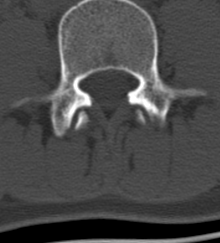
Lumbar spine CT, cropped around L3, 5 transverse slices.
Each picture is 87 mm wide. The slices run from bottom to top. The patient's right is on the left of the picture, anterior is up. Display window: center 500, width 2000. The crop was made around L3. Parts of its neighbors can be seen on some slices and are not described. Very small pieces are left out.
Image 1, axial, parts of L3: the right inferior articular process.
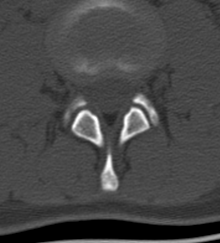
Image 2, axial, parts of L3: both laminae, both inferior articular processes and the spinous process.
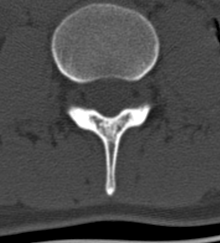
Image 3, axial, parts of L3: the vertebral body, both laminae and the spinous process.
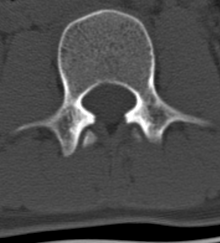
Image 4, axial, parts of L3: the vertebral body, both pedicles, both transverse processes, both superior articular processes and both laminae with the pars regions.
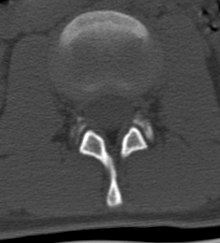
Image 5, axial, parts of L3: the vertebral body and both superior articular processes.
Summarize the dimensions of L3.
Widths on image 4: right pedicle about 8 mm, left pedicle about 9 mm. On image 4 the pedicles lie about 20 mm apart. The body is about 39 mm wide and 29 mm deep at mid-height.